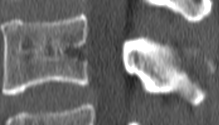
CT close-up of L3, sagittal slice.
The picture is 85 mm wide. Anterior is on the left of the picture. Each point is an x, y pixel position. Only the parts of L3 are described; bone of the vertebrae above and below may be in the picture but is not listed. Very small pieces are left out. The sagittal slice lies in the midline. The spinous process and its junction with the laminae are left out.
The slice cuts L3 through the vertebral body. The body is about 30 mm high at the front, 24 mm centrally and 28 mm at the back.
Vertebral body of L3: (35, 53).